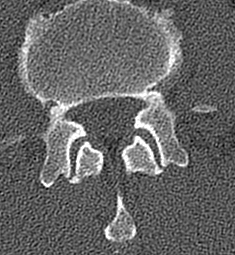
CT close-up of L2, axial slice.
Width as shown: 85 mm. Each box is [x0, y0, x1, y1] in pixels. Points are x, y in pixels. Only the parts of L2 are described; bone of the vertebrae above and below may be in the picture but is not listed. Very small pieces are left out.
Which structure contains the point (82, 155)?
The right inferior articular process of L2.
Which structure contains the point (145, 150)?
The left inferior articular process of L2.
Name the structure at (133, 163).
The left lamina of L2.
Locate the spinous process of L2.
Box [103, 194, 137, 244].